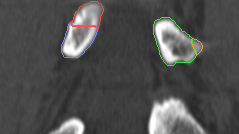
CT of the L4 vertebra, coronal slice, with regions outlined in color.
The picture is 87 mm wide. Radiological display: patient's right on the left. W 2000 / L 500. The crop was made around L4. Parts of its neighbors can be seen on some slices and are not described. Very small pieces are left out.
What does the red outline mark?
The vertebral body of L4.
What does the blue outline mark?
The right pedicle of L4.
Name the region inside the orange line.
The left transverse process of L4.
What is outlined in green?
The left pedicle of L4.